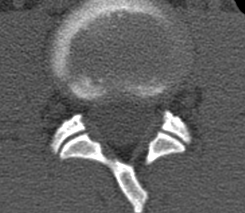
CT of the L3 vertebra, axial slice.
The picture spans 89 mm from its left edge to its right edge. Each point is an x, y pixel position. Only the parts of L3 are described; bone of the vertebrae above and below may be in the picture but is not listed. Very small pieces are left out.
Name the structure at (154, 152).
The left lamina of L3.
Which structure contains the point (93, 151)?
The right lamina of L3.
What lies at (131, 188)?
The spinous process of L3.
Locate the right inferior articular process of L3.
(75, 145).
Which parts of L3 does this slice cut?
Both laminae, both inferior articular processes and the spinous process.